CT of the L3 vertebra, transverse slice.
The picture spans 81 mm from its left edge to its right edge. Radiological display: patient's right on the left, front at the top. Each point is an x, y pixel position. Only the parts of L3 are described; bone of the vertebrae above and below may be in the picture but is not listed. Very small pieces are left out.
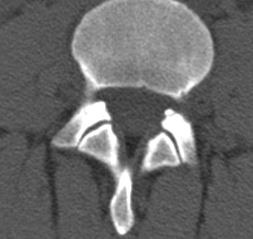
Findings: Of L3, the slice shows both laminae, both inferior articular processes and the spinous process.
Position of the right lamina of L3: (108, 152).
The left lamina of L3 is at (152, 160).
The right inferior articular process of L3 is at (88, 143).
The left inferior articular process of L3 is at (168, 150).
Position of the spinous process of L3: (121, 212).